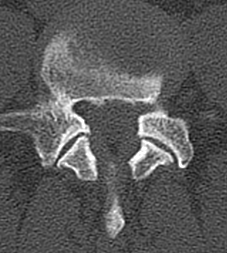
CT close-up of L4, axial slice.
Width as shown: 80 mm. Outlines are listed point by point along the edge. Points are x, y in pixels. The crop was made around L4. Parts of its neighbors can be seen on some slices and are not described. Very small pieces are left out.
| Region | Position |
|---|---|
| right lamina of L4 | outline (90, 144) (97, 155) (98, 179) (80, 181) (69, 166) |
| left lamina of L4 | outline (139, 148) (162, 167) (144, 181) (134, 181) (127, 160) |
| right inferior articular process of L4 | outline (80, 136) (89, 138) (91, 145) (85, 149) (70, 168) (57, 167) (58, 160) |
| left inferior articular process of L4 | outline (145, 139) (169, 151) (173, 157) (173, 164) (160, 166) (141, 150) (139, 141) |
| spinous process of L4 | outline (116, 180) (125, 226) (116, 238) (110, 239) (103, 224) (107, 210) (107, 181) |
Parts of L4 on this slice: both laminae, both inferior articular processes and the spinous process.